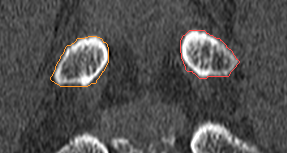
Lumbar spine CT, cropped around L4, coronal slice, with outlines drawn in.
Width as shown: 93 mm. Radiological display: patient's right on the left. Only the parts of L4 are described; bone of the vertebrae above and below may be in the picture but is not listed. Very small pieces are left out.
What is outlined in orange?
The right pedicle of L4.
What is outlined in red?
The left pedicle of L4.